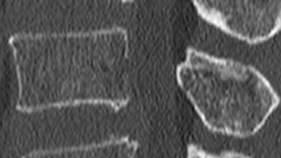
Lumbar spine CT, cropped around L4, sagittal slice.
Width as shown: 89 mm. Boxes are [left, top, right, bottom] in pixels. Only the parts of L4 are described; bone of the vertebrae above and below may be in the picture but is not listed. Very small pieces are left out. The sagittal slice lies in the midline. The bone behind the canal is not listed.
Of L4, the slice shows the vertebral body.
Vertebral body of L4: box [7, 26, 133, 116].